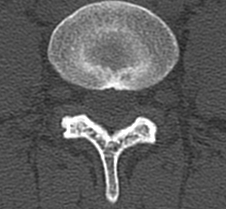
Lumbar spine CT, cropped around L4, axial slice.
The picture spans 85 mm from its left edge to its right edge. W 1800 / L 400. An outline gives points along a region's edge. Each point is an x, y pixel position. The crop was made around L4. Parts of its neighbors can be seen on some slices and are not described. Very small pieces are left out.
The slice cuts L4 through the vertebral body, both laminae and the spinous process.
Vertebral body of L4: outline 101,0 141,5 172,27 180,59 162,84 141,92 90,91 51,70 46,46 55,25.
The right lamina of L4 is at outline 78,114 86,114 112,132 112,147 94,147 88,141 82,139 64,140 62,138 64,131 61,126 61,118.
The left lamina of L4 is at outline 140,116 150,119 157,126 154,144 132,146 121,154 126,148 112,147 112,132.
Spinous process of L4: outline 95,147 126,147 119,161 120,195 116,203 108,203 104,197 102,162.